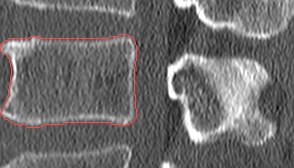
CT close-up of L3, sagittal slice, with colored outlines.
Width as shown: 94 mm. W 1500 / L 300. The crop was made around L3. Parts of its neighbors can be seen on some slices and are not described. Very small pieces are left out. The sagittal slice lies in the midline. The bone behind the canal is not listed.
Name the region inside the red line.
The vertebral body of L3.